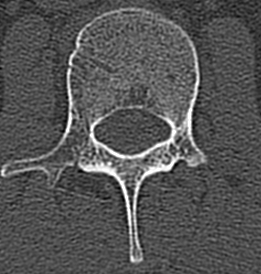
CT of the L2 vertebra, transverse slice.
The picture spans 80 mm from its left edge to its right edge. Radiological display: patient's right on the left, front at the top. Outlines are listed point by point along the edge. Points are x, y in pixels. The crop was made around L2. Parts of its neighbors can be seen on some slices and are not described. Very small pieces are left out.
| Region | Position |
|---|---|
| vertebral body of L2 | outline 119,7 155,10 191,35 201,70 193,119 166,122 127,110 101,121 68,112 65,73 77,31 93,15 |
| right pedicle of L2 | outline 68,112 87,119 100,120 95,130 96,136 108,147 58,146 57,141 65,127 |
| left pedicle of L2 | outline 191,118 196,146 189,144 154,146 169,134 168,121 |
| right transverse process of L2 | outline 46,152 48,160 44,173 31,171 10,178 2,178 0,175 0,166 4,162 |
| right lamina and pars region of L2 | outline 57,145 111,147 129,152 132,182 117,183 107,175 87,174 73,168 50,189 44,173 48,152 |
| left lamina and pars region of L2 | outline 170,144 197,145 206,152 209,162 196,168 179,164 171,172 154,175 142,184 131,181 131,153 |
| spinous process of L2 | outline 127,182 141,184 138,208 139,233 145,254 145,260 141,264 130,264 128,257 126,214 118,185 |
Of L2, the slice shows the vertebral body, both pedicles, the right transverse process, both laminae with the pars regions and the spinous process. The interpedicular distance on this slice is about 22 mm.